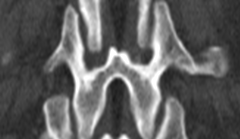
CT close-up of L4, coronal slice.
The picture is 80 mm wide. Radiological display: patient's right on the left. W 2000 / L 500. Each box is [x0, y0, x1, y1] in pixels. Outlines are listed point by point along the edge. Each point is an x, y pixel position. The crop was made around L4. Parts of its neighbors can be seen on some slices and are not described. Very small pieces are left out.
Parts of L4 on this slice: the left transverse process, both superior articular processes, both laminae with the pars regions and both inferior articular processes.
Left transverse process of L4: box [193, 45, 229, 77].
The right superior articular process of L4 is at box [60, 5, 84, 50].
Position of the left superior articular process of L4: box [150, 0, 178, 48].
Right lamina and pars region of L4: outline 59,41 70,50 84,50 89,69 102,65 108,48 116,47 116,78 109,87 107,106 97,125 87,100 79,92 73,92 73,79 69,69 62,64 52,73 44,71 46,60.
Position of the left lamina and pars region of L4: outline 178,36 192,53 198,74 188,74 174,67 166,71 161,81 162,95 144,106 135,124 125,85 116,78 116,47 128,51 134,60 146,64 151,57 152,47 169,47 176,42.
The right inferior articular process of L4 is at box [72, 92, 97, 138].
The left inferior articular process of L4 is at box [136, 95, 163, 138].